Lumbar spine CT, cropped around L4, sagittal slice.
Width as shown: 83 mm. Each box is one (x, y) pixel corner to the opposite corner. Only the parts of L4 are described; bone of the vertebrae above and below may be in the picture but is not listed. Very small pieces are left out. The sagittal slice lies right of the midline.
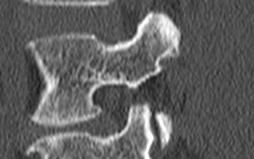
Of L4, the slice shows the vertebral body, the right pedicle, the right superior articular process, the right lamina and pars region and the right inferior articular process.
{"vertebral body of L4": "box (25, 32) to (107, 127)", "right pedicle of L4": "box (96, 39) to (133, 88)", "right superior articular process of L4": "box (132, 9) to (181, 65)", "right lamina and pars region of L4": "box (130, 39) to (163, 91)", "right inferior articular process of L4": "box (154, 109) to (173, 148)"}